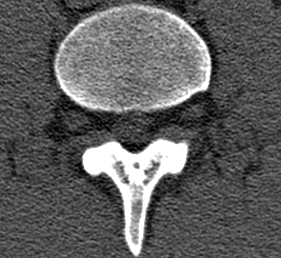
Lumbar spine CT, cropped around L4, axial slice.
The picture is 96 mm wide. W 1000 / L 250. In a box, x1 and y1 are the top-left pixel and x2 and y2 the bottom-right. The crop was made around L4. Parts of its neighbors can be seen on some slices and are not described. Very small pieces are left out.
- Of L4, the slice shows the vertebral body, both laminae and the spinous process.
Position of the vertebral body of L4: box x1=53 y1=3 x2=212 y2=114.
Position of the right lamina of L4: box x1=81 y1=140 x2=137 y2=195.
The left lamina of L4 is at box x1=136 y1=139 x2=189 y2=196.
The spinous process of L4 is at box x1=121 y1=194 x2=152 y2=257.